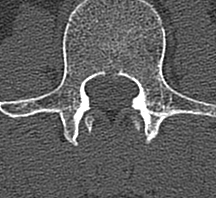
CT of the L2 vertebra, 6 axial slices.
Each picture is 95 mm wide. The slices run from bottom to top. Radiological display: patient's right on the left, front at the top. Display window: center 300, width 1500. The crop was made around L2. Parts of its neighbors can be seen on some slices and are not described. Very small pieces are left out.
Image 1, axial, parts of L2: the right inferior articular process.
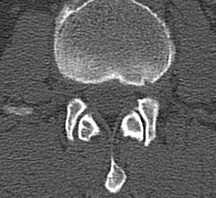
Image 2, axial, parts of L2: both laminae, both inferior articular processes and the spinous process.
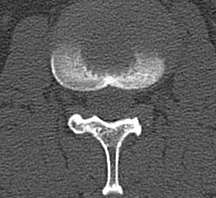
Image 3, axial, parts of L2: the vertebral body, both laminae and the spinous process.
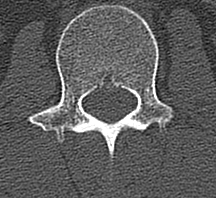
Image 4, axial, parts of L2: the vertebral body, both pedicles, both transverse processes, both laminae with the pars regions and the spinous process.
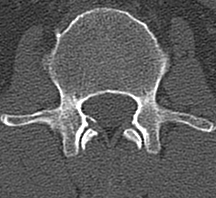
Image 5, axial, parts of L2: the vertebral body, both pedicles, both transverse processes, both superior articular processes and both laminae with the pars regions.
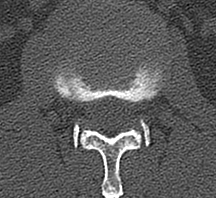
Image 6, axial, parts of L2: both superior articular processes.
- Widths on image 5: right pedicle about 10 mm, left pedicle about 9 mm.
- The interpedicular distance on image 5 is about 23 mm.
- Midline anteroposterior diameter of the bony canal: about 15 mm.
- The body is about 45 mm wide and 36 mm deep at mid-height.